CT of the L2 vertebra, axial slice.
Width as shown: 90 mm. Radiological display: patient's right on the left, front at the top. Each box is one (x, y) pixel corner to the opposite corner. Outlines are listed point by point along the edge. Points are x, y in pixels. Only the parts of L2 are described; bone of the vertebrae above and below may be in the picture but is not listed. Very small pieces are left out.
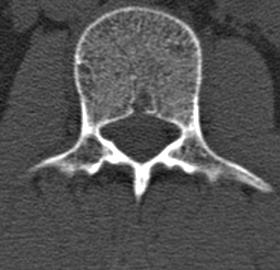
Findings: Of L2, the slice shows the vertebral body, both pedicles, both transverse processes, both laminae with the pars regions and the spinous process. The interpedicular distance on this slice is about 24 mm.
The vertebral body of L2 is at box (73, 6) to (203, 125).
The right pedicle of L2 is at box (75, 119) to (110, 144).
Position of the left pedicle of L2: box (173, 119) to (207, 145).
Position of the right transverse process of L2: box (32, 154) to (64, 170).
Left transverse process of L2: outline 217,156 245,167 264,179 273,190 264,193 232,176 227,176 222,172.
Right lamina and pars region of L2: box (60, 141) to (140, 181).
The left lamina and pars region of L2 is at box (140, 142) to (225, 182).
Spinous process of L2: box (133, 180) to (148, 205).